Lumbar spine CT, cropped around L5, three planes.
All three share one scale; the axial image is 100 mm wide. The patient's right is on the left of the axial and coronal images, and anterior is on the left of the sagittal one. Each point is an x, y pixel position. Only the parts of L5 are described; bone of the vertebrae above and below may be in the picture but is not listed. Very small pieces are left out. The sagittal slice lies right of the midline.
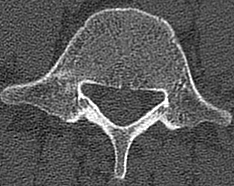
Image 1, axial, parts of L5: vertebral body of L5 at (121, 47); right pedicle of L5 at (58, 79); left pedicle of L5 at (184, 94); right transverse process of L5 at (16, 94); left transverse process of L5 at (210, 113); right lamina and pars region of L5 at (66, 107); left lamina and pars region of L5 at (173, 117); spinous process of L5 at (119, 170).
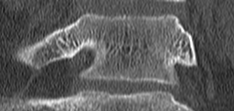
Image 2, coronal, parts of L5: vertebral body of L5 at (129, 48); right pedicle of L5 at (62, 44); left pedicle of L5 at (185, 49); right transverse process of L5 at (27, 52).
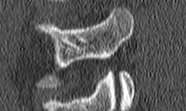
Image 3, sagittal, parts of L5: vertebral body of L5 at (58, 37); right pedicle of L5 at (78, 46); right superior articular process of L5 at (120, 22); right lamina and pars region of L5 at (106, 45); right inferior articular process of L5 at (128, 83).
The bony canal measures about 15 mm from front to back in the midline.